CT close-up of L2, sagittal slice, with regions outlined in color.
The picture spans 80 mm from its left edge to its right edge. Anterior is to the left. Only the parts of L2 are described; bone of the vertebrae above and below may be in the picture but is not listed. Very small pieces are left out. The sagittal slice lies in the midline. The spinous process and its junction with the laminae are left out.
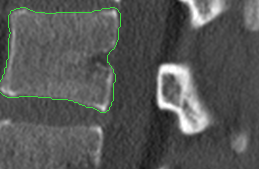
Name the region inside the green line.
The vertebral body of L2.